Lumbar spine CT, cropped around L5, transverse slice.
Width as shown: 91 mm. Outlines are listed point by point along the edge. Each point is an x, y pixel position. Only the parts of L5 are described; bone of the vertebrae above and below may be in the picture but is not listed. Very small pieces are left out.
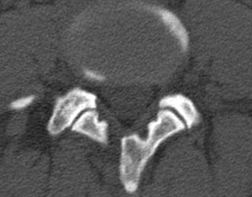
Parts of L5 on this slice: the right transverse process and both superior articular processes.
Right transverse process of L5: outline 29,94 35,95 35,99 26,109 18,111 10,108 12,101.
The right superior articular process of L5 is at outline 75,88 97,95 100,100 97,108 81,113 61,134 49,134 48,120 55,102.
The left superior articular process of L5 is at outline 175,93 183,93 194,102 200,116 196,127 188,128 182,117 174,109 159,105 163,97.